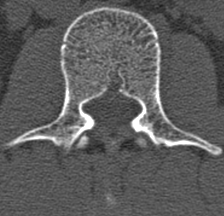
CT of the L2 vertebra, three planes.
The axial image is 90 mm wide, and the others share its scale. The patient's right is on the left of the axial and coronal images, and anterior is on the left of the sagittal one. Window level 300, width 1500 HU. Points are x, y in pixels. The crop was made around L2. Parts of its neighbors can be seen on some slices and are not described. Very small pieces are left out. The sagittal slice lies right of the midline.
Image 1, axial, parts of L2: vertebral body of L2 at (107, 49); right pedicle of L2 at (71, 106); left pedicle of L2 at (149, 107); right transverse process of L2 at (44, 132); left transverse process of L2 at (184, 138); right lamina and pars region of L2 at (65, 129); left lamina and pars region of L2 at (160, 130).
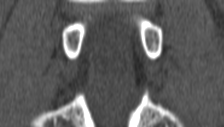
Image 2, coronal, parts of L2: right pedicle of L2 at (73, 35); left pedicle of L2 at (151, 36).
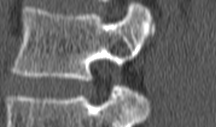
Image 3, sagittal, parts of L2: vertebral body of L2 at (55, 46); right pedicle of L2 at (106, 43); right superior articular process of L2 at (138, 23); right lamina and pars region of L2 at (126, 49).
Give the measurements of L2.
On image 1 the right pedicle is about 8 mm wide and the left pedicle about 9 mm. On image 1 the pedicles lie about 22 mm apart.